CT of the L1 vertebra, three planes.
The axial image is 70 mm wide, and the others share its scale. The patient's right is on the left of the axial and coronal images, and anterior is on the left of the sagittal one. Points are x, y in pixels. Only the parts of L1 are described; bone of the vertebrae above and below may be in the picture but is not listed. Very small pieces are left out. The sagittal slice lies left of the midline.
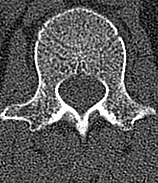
Image 1, axial, parts of L1: vertebral body of L1 at (75, 42); right pedicle of L1 at (42, 92); left pedicle of L1 at (117, 91); right transverse process of L1 at (15, 112); left transverse process of L1 at (141, 111); left superior articular process of L1 at (122, 125); right lamina and pars region of L1 at (44, 112); left lamina and pars region of L1 at (112, 109); spinous process of L1 at (82, 131).
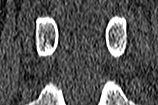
Image 2, coronal, parts of L1: right pedicle of L1 at (47, 36); left pedicle of L1 at (116, 38).
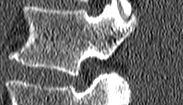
Image 3, sagittal, parts of L1: vertebral body of L1 at (56, 36); left pedicle of L1 at (91, 40); left superior articular process of L1 at (112, 18); left lamina and pars region of L1 at (108, 42).
Widths on image 1: right pedicle about 10 mm, left pedicle about 9 mm. On image 1 the pedicles lie about 20 mm apart. Midline anteroposterior diameter of the bony canal: about 14 mm.